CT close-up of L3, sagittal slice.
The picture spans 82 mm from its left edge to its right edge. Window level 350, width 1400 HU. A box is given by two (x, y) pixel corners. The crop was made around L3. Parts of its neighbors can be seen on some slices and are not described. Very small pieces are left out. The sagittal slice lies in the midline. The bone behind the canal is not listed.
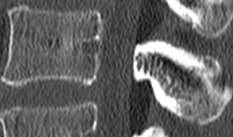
Parts of L3 on this slice: the vertebral body. The body is about 28 mm high at the front, 23 mm centrally and 27 mm at the back.
The vertebral body of L3 is at box (0, 7)-(105, 88).